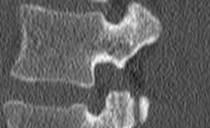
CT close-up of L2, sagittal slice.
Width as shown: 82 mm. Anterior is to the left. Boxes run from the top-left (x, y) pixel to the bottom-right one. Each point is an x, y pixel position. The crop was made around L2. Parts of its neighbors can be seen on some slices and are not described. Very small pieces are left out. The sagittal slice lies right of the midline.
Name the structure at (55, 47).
The vertebral body of L2.
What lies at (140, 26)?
The right superior articular process of L2.
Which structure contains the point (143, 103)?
The right inferior articular process of L2.
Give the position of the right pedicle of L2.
Box (98, 21) to (115, 64).
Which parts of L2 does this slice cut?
The vertebral body, the right pedicle, the right superior articular process, the right lamina and pars region and the right inferior articular process.